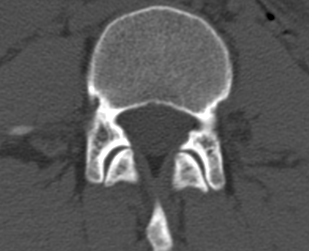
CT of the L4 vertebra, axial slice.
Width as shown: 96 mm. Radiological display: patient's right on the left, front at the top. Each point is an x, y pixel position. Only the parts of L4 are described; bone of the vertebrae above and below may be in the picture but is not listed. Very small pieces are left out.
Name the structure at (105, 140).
The right superior articular process of L4.
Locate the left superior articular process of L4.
(204, 144).
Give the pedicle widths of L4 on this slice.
Widths on this slice: right pedicle about 8 mm, left pedicle about 5 mm.